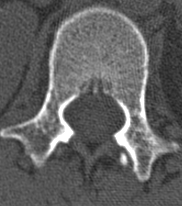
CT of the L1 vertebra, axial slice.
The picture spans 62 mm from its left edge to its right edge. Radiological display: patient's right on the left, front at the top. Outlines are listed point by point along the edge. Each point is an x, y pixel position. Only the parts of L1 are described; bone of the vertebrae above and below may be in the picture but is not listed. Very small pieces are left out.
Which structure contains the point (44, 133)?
The right lamina and pars region of L1.
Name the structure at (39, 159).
The right superior articular process of L1.
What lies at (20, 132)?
The right transverse process of L1.
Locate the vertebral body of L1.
Outline (93, 5) (121, 10) (142, 29) (150, 49) (146, 109) (119, 107) (100, 93) (76, 100) (46, 92) (55, 30).
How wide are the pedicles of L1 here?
On this slice the right pedicle is about 8 mm wide and the left pedicle about 8 mm.